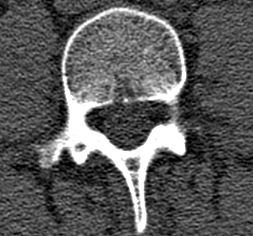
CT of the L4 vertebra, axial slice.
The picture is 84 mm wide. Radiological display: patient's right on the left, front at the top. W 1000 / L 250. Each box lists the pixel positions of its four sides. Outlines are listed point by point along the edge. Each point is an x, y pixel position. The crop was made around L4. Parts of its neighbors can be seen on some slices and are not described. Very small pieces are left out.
Parts of L4 on this slice: the vertebral body, both pedicles, the right transverse process, both laminae with the pars regions and the spinous process. On this slice the right pedicle is about 6 mm wide.
The vertebral body of L4 is at box left=60, top=6, right=188, bottom=106.
The right pedicle of L4 is at box left=58, top=97, right=98, bottom=135.
The left pedicle of L4 is at outline (183, 88) (178, 98) (182, 100) (178, 103) (180, 104) (178, 107) (179, 114) (185, 121) (185, 131) (178, 126) (166, 122) (167, 110) (165, 103) (148, 101) (168, 97).
Position of the right transverse process of L4: box left=31, top=141, right=53, bottom=158.
The right lamina and pars region of L4 is at outline (84, 131) (99, 131) (121, 148) (125, 150) (132, 148) (135, 176) (127, 178) (126, 181) (114, 165) (97, 151) (94, 151) (83, 165) (78, 165) (64, 150) (53, 167) (47, 169) (38, 163) (36, 154) (51, 157) (53, 143) (51, 141) (57, 134) (65, 135).
Left lamina and pars region of L4: box left=132, top=123, right=188, bottom=182.
Spinous process of L4: box left=126, top=176, right=149, bottom=232.